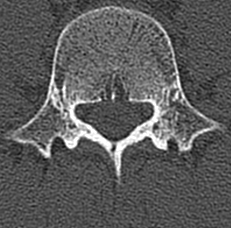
CT of the L4 vertebra, transverse slice.
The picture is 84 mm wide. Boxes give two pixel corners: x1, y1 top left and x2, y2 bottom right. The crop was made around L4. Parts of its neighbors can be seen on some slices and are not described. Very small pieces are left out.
The vertebral body of L4 is at box x1=48 y1=5 x2=183 y2=106.
The right pedicle of L4 is at box x1=34 y1=91 x2=78 y2=121.
Left pedicle of L4: box x1=150 y1=90 x2=195 y2=120.
The right transverse process of L4 is at box x1=5 y1=117 x2=38 y2=144.
Position of the left transverse process of L4: box x1=191 y1=109 x2=223 y2=135.
The right lamina and pars region of L4 is at box x1=28 y1=118 x2=118 y2=160.
The left lamina and pars region of L4 is at box x1=116 y1=118 x2=199 y2=159.
Spinous process of L4: box x1=112 y1=158 x2=122 y2=184.
Findings: Parts of L4 on this slice: the vertebral body, both pedicles, both transverse processes, both laminae with the pars regions and the spinous process. Widths on this slice: right pedicle about 12 mm, left pedicle about 13 mm.